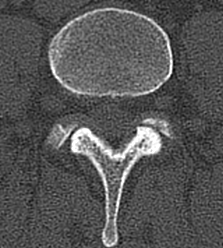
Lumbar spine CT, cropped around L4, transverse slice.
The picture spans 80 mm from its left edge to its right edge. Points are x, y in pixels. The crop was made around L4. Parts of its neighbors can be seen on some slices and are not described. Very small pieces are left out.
{"vertebral body of L4": "(109, 51)", "right lamina of L4": "(101, 156)", "left lamina of L4": "(142, 145)", "right inferior articular process of L4": "(76, 136)", "left inferior articular process of L4": "(153, 133)", "spinous process of L4": "(113, 186)"}
Of L4, the slice shows the vertebral body, both laminae, both inferior articular processes and the spinous process.